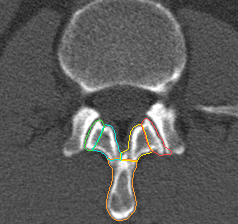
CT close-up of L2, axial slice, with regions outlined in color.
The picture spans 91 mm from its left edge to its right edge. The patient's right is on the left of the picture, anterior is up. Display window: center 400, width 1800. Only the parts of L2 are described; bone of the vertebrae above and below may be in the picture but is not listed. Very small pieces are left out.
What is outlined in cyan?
The right lamina of L2.
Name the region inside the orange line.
The spinous process of L2.
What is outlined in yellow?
The left lamina of L2.
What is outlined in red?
The left inferior articular process of L2.
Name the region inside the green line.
The right inferior articular process of L2.